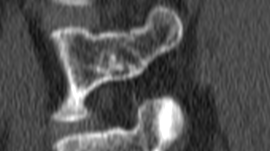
CT close-up of L5, sagittal slice.
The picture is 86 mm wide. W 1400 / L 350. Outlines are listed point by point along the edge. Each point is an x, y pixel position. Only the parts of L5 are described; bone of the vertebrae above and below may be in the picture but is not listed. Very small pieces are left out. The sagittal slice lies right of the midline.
Parts of L5 on this slice: the vertebral body, the right pedicle, the right superior articular process and the right lamina and pars region.
The vertebral body of L5 is at outline 69,25 86,28 81,33 81,42 75,44 81,46 84,70 78,88 84,91 85,105 94,111 79,124 57,125 51,122 49,115 66,97 66,81 61,62 57,57 57,48 45,34 55,28.
The right pedicle of L5 is at outline 86,29 120,30 121,41 119,81 98,87 86,97 78,89 84,69 81,47 75,45.
Right superior articular process of L5: outline 150,5 168,5 179,13 184,21 184,40 170,40 144,21.
Right lamina and pars region of L5: outline 144,21 171,40 183,40 182,46 157,59 132,81 119,81 120,30 142,26.